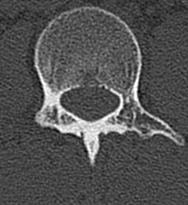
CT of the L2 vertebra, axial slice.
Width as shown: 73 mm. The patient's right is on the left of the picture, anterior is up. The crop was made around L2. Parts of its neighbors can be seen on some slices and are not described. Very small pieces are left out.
Of L2, the slice shows the vertebral body, both pedicles, the left transverse process, both laminae with the pars regions and the spinous process. On this slice the right pedicle is about 7 mm wide and the left pedicle about 8 mm.